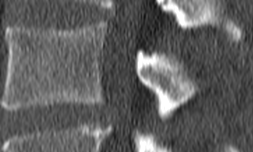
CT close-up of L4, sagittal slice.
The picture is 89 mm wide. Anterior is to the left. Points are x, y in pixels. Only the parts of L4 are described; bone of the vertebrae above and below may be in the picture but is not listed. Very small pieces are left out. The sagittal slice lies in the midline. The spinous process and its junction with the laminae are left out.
The slice cuts L4 through the vertebral body. Body height: about 30 mm anterior, 26 mm central, 29 mm posterior.
Position of the vertebral body of L4: (44, 67).